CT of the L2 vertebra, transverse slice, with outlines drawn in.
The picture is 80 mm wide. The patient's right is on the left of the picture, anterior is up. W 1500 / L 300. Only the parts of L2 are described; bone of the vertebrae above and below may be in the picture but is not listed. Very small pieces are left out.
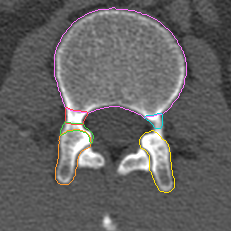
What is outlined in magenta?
The vertebral body of L2.
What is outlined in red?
The right pedicle of L2.
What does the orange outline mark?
The right superior articular process of L2.
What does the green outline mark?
The right lamina and pars region of L2.
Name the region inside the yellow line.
The left superior articular process of L2.
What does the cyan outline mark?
The left pedicle of L2.